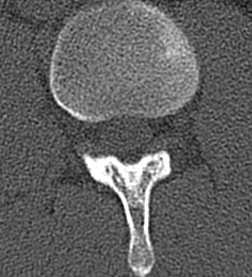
CT of the L2 vertebra, transverse slice.
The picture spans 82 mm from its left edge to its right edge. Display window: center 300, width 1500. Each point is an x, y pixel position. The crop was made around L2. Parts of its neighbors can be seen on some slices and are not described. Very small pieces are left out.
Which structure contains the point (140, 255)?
The spinous process of L2.
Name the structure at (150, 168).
The left lamina of L2.
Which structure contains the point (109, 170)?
The right lamina of L2.
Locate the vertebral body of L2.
(130, 58).